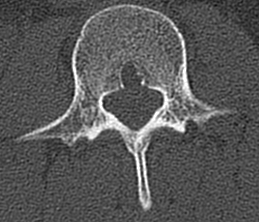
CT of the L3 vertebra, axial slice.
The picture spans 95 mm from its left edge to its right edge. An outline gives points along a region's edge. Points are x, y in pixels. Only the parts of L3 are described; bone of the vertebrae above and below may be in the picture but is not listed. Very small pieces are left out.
Findings: Parts of L3 on this slice: the vertebral body, both pedicles, both transverse processes, both laminae with the pars regions and the spinous process. On this slice the right pedicle is about 12 mm wide and the left pedicle about 11 mm. On this slice the pedicles lie about 21 mm apart.
Position of the vertebral body of L3: outline 122,3 160,10 175,21 186,40 189,85 164,93 135,87 108,96 74,90 71,54 82,24 95,11.
Position of the right pedicle of L3: outline 74,90 105,94 105,109 64,115 71,102.
The left pedicle of L3 is at outline 184,85 190,85 195,95 202,102 201,106 162,106 161,93.
Right transverse process of L3: outline 64,114 62,140 39,139 19,142 15,140.
Position of the left transverse process of L3: outline 202,102 219,109 228,109 232,112 210,117 201,107.
Right lamina and pars region of L3: outline 105,109 131,129 138,130 138,146 128,149 114,130 103,132 94,141 79,140 71,147 62,142 66,114.
Position of the left lamina and pars region of L3: outline 161,106 201,106 211,119 201,127 190,122 183,134 161,128 151,134 148,146 139,145 138,129.
The spinous process of L3 is at outline 138,145 148,146 146,159 153,203 152,209 149,211 142,211 138,202 136,171 133,159 128,152 129,148.